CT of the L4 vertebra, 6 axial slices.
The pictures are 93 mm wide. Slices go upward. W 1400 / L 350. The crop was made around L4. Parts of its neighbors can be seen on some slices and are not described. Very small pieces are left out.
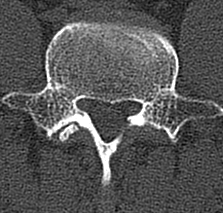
Image 1, axial, parts of L4: the right inferior articular process.
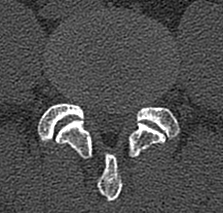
Image 2, axial, parts of L4: both laminae, both inferior articular processes and the spinous process.
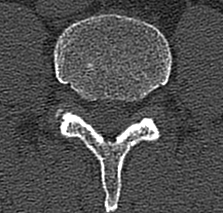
Image 3, axial, parts of L4: the vertebral body, both laminae and the spinous process.
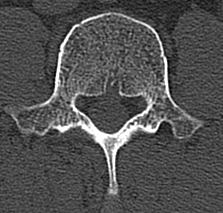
Image 4, axial, parts of L4: the vertebral body, both pedicles, both transverse processes, both laminae with the pars regions and the spinous process.
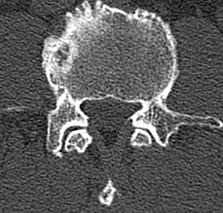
Image 5, axial, parts of L4: the vertebral body, both pedicles, both transverse processes, both superior articular processes and the left lamina and pars region.
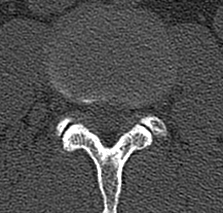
Image 6, axial, parts of L4: both superior articular processes.
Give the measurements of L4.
Widths on image 4: right pedicle about 11 mm, left pedicle about 11 mm. The interpedicular distance on image 4 is about 29 mm. Midline anteroposterior diameter of the bony canal: about 15 mm. The body is about 48 mm wide and 36 mm deep at mid-height.